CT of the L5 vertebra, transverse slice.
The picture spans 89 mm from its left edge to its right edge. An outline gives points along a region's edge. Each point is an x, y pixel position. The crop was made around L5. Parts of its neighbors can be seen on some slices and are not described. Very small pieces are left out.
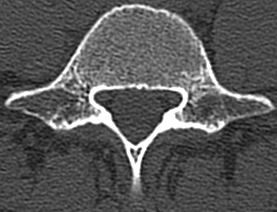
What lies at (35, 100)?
The right transverse process of L5.
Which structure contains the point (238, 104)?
The left transverse process of L5.
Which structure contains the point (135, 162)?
The spinous process of L5.
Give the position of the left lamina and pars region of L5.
Outline 178,105 218,105 220,114 241,118 214,134 199,129 173,130 170,133 160,134 153,139 143,155 135,155 135,143 146,137 156,127 166,110.
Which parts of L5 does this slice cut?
The vertebral body, both pedicles, both transverse processes, both laminae with the pars regions and the spinous process.